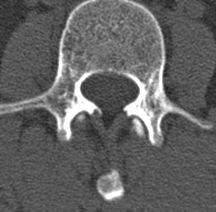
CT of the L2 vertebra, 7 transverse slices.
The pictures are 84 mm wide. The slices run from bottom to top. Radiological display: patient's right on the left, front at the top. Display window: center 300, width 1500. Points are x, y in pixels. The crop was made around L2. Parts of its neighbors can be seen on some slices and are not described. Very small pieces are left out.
Image 1, axial, parts of L2: left inferior articular process of L2 at (138, 127); spinous process of L2 at (113, 180).
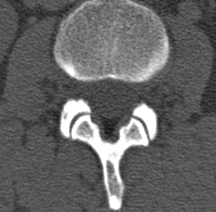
Image 2, axial, parts of L2: right lamina of L2 at (93, 138); left lamina of L2 at (126, 139); right inferior articular process of L2 at (79, 128); left inferior articular process of L2 at (137, 127); spinous process of L2 at (114, 186).
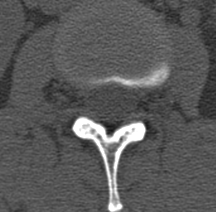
Image 3, axial, parts of L2: vertebral body of L2 at (157, 76); right lamina of L2 at (83, 127); left lamina of L2 at (134, 132); spinous process of L2 at (111, 159).
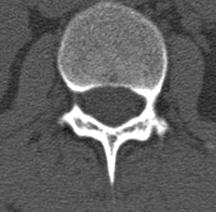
Image 4, axial, parts of L2: vertebral body of L2 at (109, 44); left pedicle of L2 at (149, 110); right lamina of L2 at (83, 125); left lamina and pars region of L2 at (140, 128); spinous process of L2 at (111, 153).
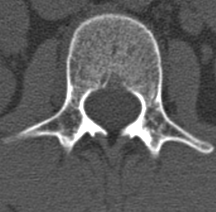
Image 5, axial, parts of L2: vertebral body of L2 at (115, 51); right pedicle of L2 at (73, 102); left pedicle of L2 at (150, 107); right transverse process of L2 at (43, 128); left transverse process of L2 at (180, 135); right superior articular process of L2 at (68, 143); left superior articular process of L2 at (154, 151); right lamina and pars region of L2 at (75, 125); left lamina and pars region of L2 at (154, 132).
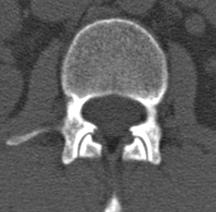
Image 6, axial, parts of L2: vertebral body of L2 at (116, 56); right pedicle of L2 at (73, 106); left pedicle of L2 at (151, 110); right transverse process of L2 at (16, 140); right superior articular process of L2 at (73, 133); left superior articular process of L2 at (146, 132); right lamina and pars region of L2 at (68, 118); left lamina and pars region of L2 at (153, 121).
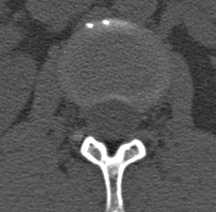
Image 7, axial, parts of L2: vertebral body of L2 at (106, 24).
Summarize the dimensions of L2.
- On image 5 the right pedicle is about 8 mm wide and the left pedicle about 9 mm.
- The interpedicular distance on image 5 is about 21 mm.
- Midline anteroposterior diameter of the bony canal: about 15 mm.
- The vertebral body measures about 38 mm across at its waist and 28 mm from front to back.